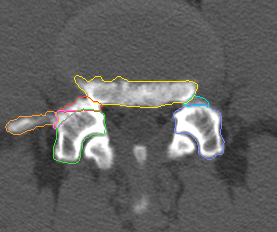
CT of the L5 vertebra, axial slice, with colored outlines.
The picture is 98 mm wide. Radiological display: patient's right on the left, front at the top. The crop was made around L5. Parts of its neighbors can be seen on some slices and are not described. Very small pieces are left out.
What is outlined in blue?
The left superior articular process of L5.
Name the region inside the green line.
The right superior articular process of L5.
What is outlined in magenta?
The right lamina and pars region of L5.
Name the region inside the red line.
The right pedicle of L5.
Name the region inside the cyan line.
The left pedicle of L5.
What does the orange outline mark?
The right transverse process of L5.
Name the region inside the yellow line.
The vertebral body of L5.